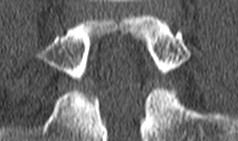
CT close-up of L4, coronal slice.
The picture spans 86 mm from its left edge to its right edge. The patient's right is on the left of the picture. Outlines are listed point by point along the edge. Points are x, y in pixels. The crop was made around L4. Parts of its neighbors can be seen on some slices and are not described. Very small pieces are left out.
Position of the vertebral body of L4: outline (143, 15) (161, 18) (167, 21) (172, 30) (161, 44) (151, 46) (148, 51) (146, 43) (131, 34) (121, 31) (95, 33) (90, 40) (87, 32) (77, 25) (88, 20) (119, 21) (124, 16).
The right pedicle of L4 is at outline (74, 26) (85, 29) (91, 40) (87, 69) (79, 80) (42, 62) (44, 49) (53, 38).
The left pedicle of L4 is at outline (179, 30) (191, 52) (190, 58) (186, 64) (175, 71) (162, 74) (155, 67) (149, 48) (150, 46) (157, 46) (169, 33) (176, 33).
Of L4, the slice shows the vertebral body and both pedicles. On this slice the right pedicle is about 16 mm wide and the left pedicle about 14 mm. The interpedicular distance on this slice is about 24 mm.